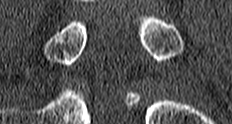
CT of the L4 vertebra, coronal slice.
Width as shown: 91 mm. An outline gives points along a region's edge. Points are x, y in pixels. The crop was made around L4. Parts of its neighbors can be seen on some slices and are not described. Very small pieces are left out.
Of L4, the slice shows the vertebral body and both pedicles. On this slice the right pedicle is about 14 mm wide and the left pedicle about 16 mm.
Vertebral body of L4: outline 141,16 155,16 165,22 147,22 138,34 138,27 135,19.
Right pedicle of L4: outline 72,21 82,21 87,26 88,42 83,55 71,67 50,63 44,55 44,45 57,30.
The left pedicle of L4 is at outline 166,21 179,29 184,52 172,61 156,63 141,46 139,33 146,22.